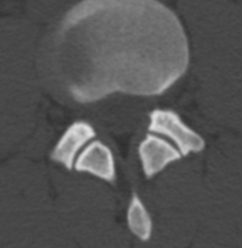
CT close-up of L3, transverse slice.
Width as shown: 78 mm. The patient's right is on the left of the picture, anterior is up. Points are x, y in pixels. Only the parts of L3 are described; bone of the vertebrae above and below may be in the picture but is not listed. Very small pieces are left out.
Findings: Parts of L3 on this slice: both laminae, both inferior articular processes and the spinous process.
Position of the right lamina of L3: (102, 166).
Left lamina of L3: (151, 164).
The right inferior articular process of L3 is at (84, 158).
The left inferior articular process of L3 is at (165, 151).
The spinous process of L3 is at (139, 221).